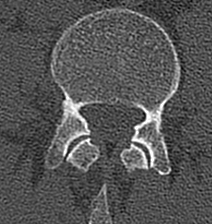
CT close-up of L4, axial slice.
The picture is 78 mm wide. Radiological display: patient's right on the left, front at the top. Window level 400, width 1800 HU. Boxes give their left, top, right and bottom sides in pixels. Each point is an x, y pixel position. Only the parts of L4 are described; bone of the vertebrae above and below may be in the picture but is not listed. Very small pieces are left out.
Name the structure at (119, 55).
The vertebral body of L4.
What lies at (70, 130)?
The right superior articular process of L4.
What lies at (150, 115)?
The left pedicle of L4.
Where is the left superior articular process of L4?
Box left=132, top=120, right=172, bottom=175.
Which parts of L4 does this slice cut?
The vertebral body, both pedicles, both superior articular processes and both laminae with the pars regions.